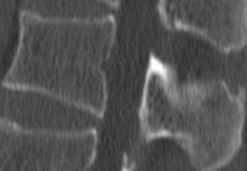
Lumbar spine CT, cropped around L2, sagittal slice.
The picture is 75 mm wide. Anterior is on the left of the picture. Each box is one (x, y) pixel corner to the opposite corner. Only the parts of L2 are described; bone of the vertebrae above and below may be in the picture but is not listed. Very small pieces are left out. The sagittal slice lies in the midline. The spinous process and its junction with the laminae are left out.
Of L2, the slice shows the vertebral body.
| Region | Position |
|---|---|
| vertebral body of L2 | box (1, 8) to (118, 120) |